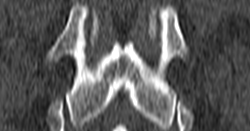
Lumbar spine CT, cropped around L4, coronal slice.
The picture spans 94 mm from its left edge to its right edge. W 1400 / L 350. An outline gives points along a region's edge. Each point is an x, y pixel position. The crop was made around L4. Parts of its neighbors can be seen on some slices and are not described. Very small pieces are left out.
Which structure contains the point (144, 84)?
The left lamina and pars region of L4.
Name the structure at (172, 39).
The left superior articular process of L4.
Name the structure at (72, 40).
The right superior articular process of L4.
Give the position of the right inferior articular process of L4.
Outline 74,85 77,92 77,90 80,94 87,94 84,112 88,114 89,121 83,130 75,130 66,105 66,94.